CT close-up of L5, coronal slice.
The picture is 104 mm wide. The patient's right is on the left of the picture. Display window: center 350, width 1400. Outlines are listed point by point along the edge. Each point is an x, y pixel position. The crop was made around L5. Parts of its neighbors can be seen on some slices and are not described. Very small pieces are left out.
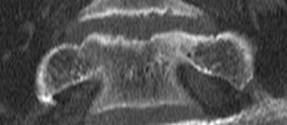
Position of the vertebral body of L5: outline 170,29 194,32 200,44 190,51 191,65 182,61 177,73 182,88 202,106 90,113 103,81 99,76 83,81 84,36 102,32 149,40.
Position of the right pedicle of L5: outline 83,42 79,47 86,53 83,67 85,79 83,82 79,82 69,89 55,91 43,96 44,84 42,82 46,65 52,63 52,57 56,56 58,46 61,43.
The left pedicle of L5 is at outline 194,33 223,36 223,77 210,77 191,66 190,50 200,44.
Position of the right transverse process of L5: outline 54,47 58,47 58,52 56,57 52,58 52,64 46,66 42,81 44,83 44,95 39,96 38,87 35,81 35,72 41,58 48,54.
The left transverse process of L5 is at outline 229,31 239,31 239,34 252,44 251,48 254,50 252,60 256,64 256,70 249,82 228,82 222,78 223,37 218,33.
Findings: Parts of L5 on this slice: the vertebral body, both pedicles and both transverse processes.